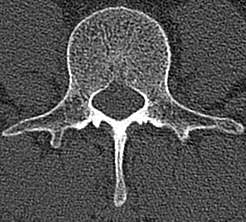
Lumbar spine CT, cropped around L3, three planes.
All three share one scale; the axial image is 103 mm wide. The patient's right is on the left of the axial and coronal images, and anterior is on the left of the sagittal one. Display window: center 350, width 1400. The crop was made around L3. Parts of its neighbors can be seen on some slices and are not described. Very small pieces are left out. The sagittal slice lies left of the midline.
Image 1, axial, parts of L3: the vertebral body, both pedicles, both transverse processes, both laminae with the pars regions and the spinous process.
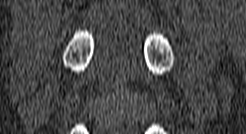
Image 2, coronal, parts of L3: both pedicles.
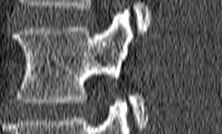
Image 3, sagittal, parts of L3: the vertebral body, the left pedicle, the left superior articular process, the left lamina and pars region and the left inferior articular process.
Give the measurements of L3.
- On image 1 the right pedicle is about 12 mm wide and the left pedicle about 11 mm.
- On image 1 the pedicles lie about 21 mm apart.